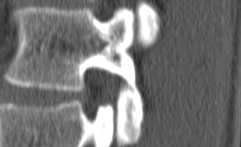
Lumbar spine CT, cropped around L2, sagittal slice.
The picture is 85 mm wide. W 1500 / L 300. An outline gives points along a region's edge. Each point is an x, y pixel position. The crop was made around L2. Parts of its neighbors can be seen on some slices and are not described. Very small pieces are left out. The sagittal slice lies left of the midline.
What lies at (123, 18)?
The left superior articular process of L2.
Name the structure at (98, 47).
The left pedicle of L2.
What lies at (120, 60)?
The left lamina and pars region of L2.
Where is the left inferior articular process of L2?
Outline (121, 98) (139, 98) (144, 103) (143, 132) (136, 143) (125, 143) (119, 132) (117, 101).